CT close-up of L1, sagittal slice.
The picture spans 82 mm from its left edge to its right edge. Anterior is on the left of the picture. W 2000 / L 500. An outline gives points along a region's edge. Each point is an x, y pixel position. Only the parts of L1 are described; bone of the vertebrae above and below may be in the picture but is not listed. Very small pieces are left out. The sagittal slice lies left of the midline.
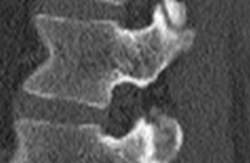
Vertebral body of L1: outline 38,11 111,17 120,22 124,29 114,60 116,87 108,109 40,100 22,91 23,80 45,57 32,25 32,15.
Position of the left pedicle of L1: outline 124,29 141,29 139,85 114,83 114,59.
Left superior articular process of L1: outline 164,0 184,2 188,24 197,30 192,49 173,61 154,50 145,32 154,5.
Position of the left lamina and pars region of L1: outline 145,27 154,49 172,61 158,80 147,88 139,86 141,29.
Position of the left inferior articular process of L1: outline 161,112 173,115 181,127 180,141 174,135 165,147 157,138 157,118.
Parts of L1 on this slice: the vertebral body, the left pedicle, the left superior articular process, the left lamina and pars region and the left inferior articular process.